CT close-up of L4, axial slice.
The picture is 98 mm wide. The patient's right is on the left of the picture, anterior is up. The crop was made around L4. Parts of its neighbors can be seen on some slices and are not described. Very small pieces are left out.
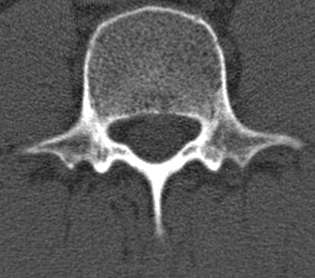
Of L4, the slice shows the vertebral body, both pedicles, both transverse processes, both laminae with the pars regions and the spinous process. On this slice the pedicles lie about 28 mm apart.